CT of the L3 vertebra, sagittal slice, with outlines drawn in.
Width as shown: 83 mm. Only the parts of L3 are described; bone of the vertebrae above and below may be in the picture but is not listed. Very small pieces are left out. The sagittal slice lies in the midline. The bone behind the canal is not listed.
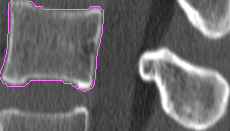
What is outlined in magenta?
The vertebral body of L3.